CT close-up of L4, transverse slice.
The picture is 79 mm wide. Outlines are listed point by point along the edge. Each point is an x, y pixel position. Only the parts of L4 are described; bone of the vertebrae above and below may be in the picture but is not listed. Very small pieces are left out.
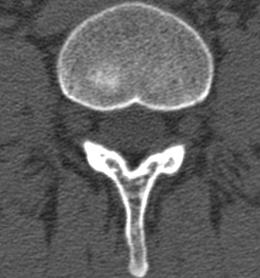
Of L4, the slice shows the vertebral body, both laminae and the spinous process.
Vertebral body of L4: outline 122,0 158,3 203,33 217,59 204,104 173,115 136,108 99,115 60,95 54,58 65,34.
The right lamina of L4 is at outline 85,140 115,149 126,159 134,169 134,193 119,193 108,178 89,168 81,146.
Left lamina of L4: outline 177,143 186,147 180,172 173,176 161,175 150,193 134,193 134,168 149,154.
Spinous process of L4: outline 120,193 150,193 145,216 149,270 144,277 133,277 127,269 126,213.